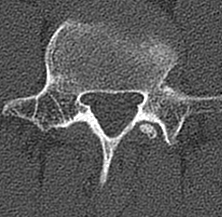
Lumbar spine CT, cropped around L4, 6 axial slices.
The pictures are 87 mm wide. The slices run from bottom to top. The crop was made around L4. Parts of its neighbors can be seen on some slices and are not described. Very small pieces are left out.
Image 1, axial, parts of L4: the left inferior articular process.
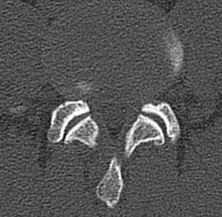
Image 2, axial, parts of L4: the vertebral body, both laminae, both inferior articular processes and the spinous process.
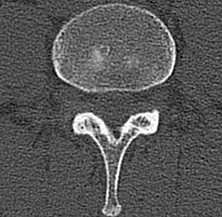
Image 3, axial, parts of L4: the vertebral body, both laminae and the spinous process.
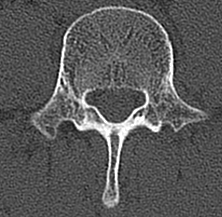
Image 4, axial, parts of L4: the vertebral body, both pedicles, both transverse processes, both laminae with the pars regions and the spinous process.
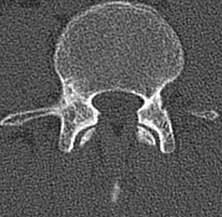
Image 5, axial, parts of L4: the vertebral body, both pedicles, both transverse processes, both superior articular processes and the right lamina and pars region.
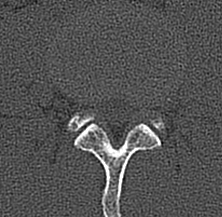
Image 6, axial, parts of L4: both superior articular processes.
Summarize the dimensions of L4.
- Widths on image 4: right pedicle about 13 mm, left pedicle about 13 mm.
- On image 4 the pedicles lie about 22 mm apart.
- Midline anteroposterior diameter of the bony canal: about 12 mm.
- The vertebral body measures about 47 mm across at its waist and 33 mm from front to back.